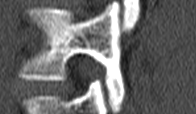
CT close-up of L4, sagittal slice.
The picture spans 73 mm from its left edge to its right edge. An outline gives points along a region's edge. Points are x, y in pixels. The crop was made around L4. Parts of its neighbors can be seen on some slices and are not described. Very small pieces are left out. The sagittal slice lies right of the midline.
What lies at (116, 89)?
The right inferior articular process of L4.
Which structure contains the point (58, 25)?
The vertebral body of L4.
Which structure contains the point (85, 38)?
The right pedicle of L4.
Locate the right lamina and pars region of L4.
Outline 97,16 103,33 107,37 120,40 121,69 124,80 105,78 104,67 95,59.